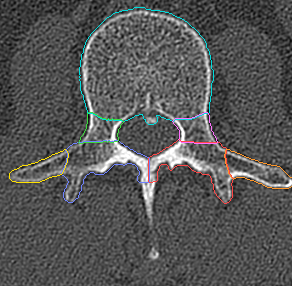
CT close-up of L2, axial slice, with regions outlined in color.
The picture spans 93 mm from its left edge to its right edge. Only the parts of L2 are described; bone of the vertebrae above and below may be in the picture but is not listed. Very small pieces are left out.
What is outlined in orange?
The left transverse process of L2.
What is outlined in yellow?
The right transverse process of L2.
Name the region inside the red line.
The left lamina and pars region of L2.
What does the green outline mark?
The right pedicle of L2.
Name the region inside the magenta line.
The left pedicle of L2.
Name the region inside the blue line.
The right lamina and pars region of L2.
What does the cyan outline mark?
The vertebral body of L2.